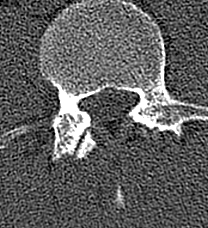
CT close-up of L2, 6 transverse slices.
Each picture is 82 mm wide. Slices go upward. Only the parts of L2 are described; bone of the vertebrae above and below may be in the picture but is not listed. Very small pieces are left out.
Image 1, axial, parts of L2: the right inferior articular process.
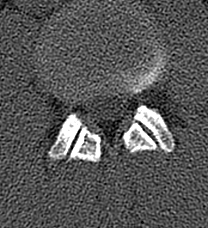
Image 2, axial, parts of L2: both laminae and both inferior articular processes.
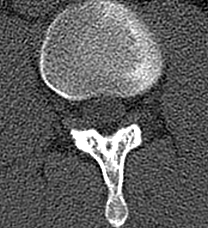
Image 3, axial, parts of L2: the vertebral body, both laminae and the spinous process.
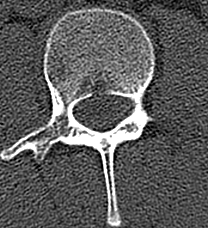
Image 4, axial, parts of L2: the vertebral body, both pedicles, the right transverse process, both laminae with the pars regions and the spinous process.
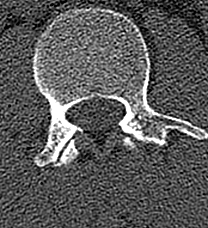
Image 5, axial, parts of L2: the vertebral body, both pedicles, the left transverse process, both superior articular processes and both laminae with the pars regions.
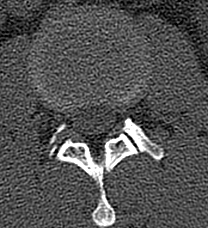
Image 6, axial, parts of L2: the vertebral body and both superior articular processes.
Width of the left pedicle on image 5: about 10 mm. Midline anteroposterior diameter of the bony canal: about 14 mm. The vertebral body measures about 44 mm across at its waist and 35 mm from front to back.